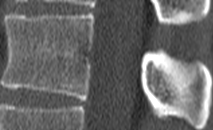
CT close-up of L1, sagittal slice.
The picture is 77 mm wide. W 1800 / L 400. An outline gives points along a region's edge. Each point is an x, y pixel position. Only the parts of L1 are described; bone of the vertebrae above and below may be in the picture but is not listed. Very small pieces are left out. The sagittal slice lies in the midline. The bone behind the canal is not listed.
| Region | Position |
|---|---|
| vertebral body of L1 | outline 10,12 31,17 95,12 87,102 51,91 0,88 7,57 3,16 |
The slice cuts L1 through the vertebral body. The body is about 28 mm high at the front, 26 mm centrally and 32 mm at the back. The bony canal measures about 19 mm from front to back in the midline.